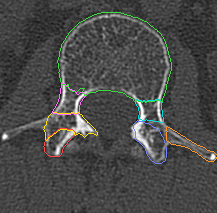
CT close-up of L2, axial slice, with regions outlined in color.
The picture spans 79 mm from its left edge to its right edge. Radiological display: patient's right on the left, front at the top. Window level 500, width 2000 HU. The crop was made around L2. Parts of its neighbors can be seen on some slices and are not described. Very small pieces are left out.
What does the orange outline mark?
The left transverse process of L2.
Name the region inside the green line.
The vertebral body of L2.
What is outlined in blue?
The left superior articular process of L2.
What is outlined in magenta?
The right pedicle of L2.
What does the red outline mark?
The right superior articular process of L2.
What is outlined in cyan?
The left pedicle of L2.
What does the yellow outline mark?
The right lamina and pars region of L2.